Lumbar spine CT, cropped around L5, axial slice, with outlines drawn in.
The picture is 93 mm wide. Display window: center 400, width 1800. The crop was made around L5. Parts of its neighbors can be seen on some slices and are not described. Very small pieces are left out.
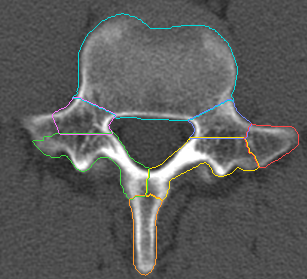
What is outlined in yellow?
The left lamina and pars region of L5.
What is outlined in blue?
The left pedicle of L5.
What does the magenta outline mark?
The right pedicle of L5.
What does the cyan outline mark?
The vertebral body of L5.
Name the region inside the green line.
The right lamina and pars region of L5.
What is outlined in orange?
The spinous process of L5.
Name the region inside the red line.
The left transverse process of L5.